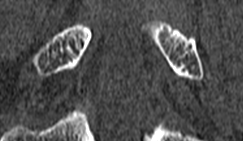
CT close-up of L4, coronal slice.
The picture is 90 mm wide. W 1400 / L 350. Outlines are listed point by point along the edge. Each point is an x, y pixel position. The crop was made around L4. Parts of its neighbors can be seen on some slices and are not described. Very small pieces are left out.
The slice cuts L4 through the vertebral body, both pedicles and the right transverse process. Widths on this slice: right pedicle about 14 mm, left pedicle about 14 mm. On this slice the pedicles lie about 28 mm apart.
Vertebral body of L4: outline 150,22 170,23 170,25 163,25 161,26 160,26 161,27 167,28 162,31 158,31 157,32 158,34 178,33 181,32 186,36 195,36 196,38 170,37 169,36 157,36 156,37 153,36 153,33 151,31 148,31 146,29 142,28 144,25 149,24.
Position of the right pedicle of L4: outline 78,23 88,25 93,33 84,53 85,59 74,69 40,76 36,68 48,51 49,43 53,42 56,34.
The left pedicle of L4 appears in 2 pieces: outline 154,36 196,38 203,80 175,75 157,50; outline 162,25 171,25 179,33 157,34 157,31 165,30 167,29 160,27.
Right transverse process of L4: outline 53,40 53,43 50,43 49,44 49,50 48,52 38,63 39,64 35,69 34,67 34,64 33,63 33,59 35,55 38,53 39,50 41,49 42,47 44,46 47,42 49,42.